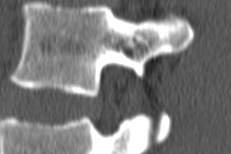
Lumbar spine CT, cropped around L3, sagittal slice.
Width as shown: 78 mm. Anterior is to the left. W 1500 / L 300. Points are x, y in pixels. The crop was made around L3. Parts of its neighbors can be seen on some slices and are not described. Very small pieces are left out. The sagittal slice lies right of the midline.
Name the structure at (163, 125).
The right inferior articular process of L3.
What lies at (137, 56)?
The right lamina and pars region of L3.
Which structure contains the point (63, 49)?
The vertebral body of L3.
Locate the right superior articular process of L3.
(175, 34).